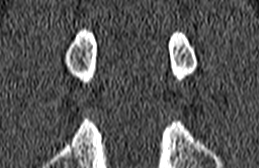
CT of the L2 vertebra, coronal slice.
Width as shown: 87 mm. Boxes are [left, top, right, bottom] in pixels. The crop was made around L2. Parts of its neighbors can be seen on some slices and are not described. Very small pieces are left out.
The slice cuts L2 through both pedicles. Widths on this slice: right pedicle about 11 mm, left pedicle about 10 mm. On this slice the pedicles lie about 24 mm apart.
{"right pedicle of L2": "box [64, 28, 98, 83]", "left pedicle of L2": "box [168, 30, 198, 82]"}